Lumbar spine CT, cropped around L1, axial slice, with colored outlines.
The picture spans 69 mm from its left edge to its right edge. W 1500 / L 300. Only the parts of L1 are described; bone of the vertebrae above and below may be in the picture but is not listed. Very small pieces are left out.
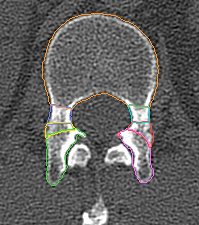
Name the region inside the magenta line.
The left superior articular process of L1.
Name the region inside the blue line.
The right pedicle of L1.
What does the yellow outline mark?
The right lamina and pars region of L1.
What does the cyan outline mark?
The left pedicle of L1.
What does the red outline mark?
The left lamina and pars region of L1.
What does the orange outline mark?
The vertebral body of L1.
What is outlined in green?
The right superior articular process of L1.